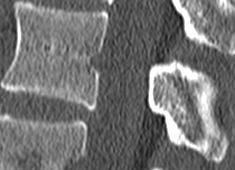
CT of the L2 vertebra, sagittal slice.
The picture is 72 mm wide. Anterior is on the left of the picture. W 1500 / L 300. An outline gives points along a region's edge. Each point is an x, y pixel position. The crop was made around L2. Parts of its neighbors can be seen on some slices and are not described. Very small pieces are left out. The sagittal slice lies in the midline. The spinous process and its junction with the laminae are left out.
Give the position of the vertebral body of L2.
Outline (13, 1) (65, 11) (110, 11) (107, 40) (96, 60) (101, 74) (95, 112) (55, 97) (0, 88) (16, 39).
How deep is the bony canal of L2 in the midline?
The bony canal measures about 15 mm from front to back in the midline.